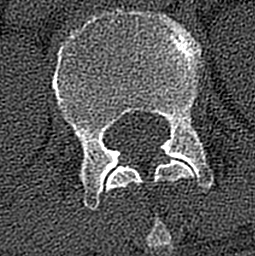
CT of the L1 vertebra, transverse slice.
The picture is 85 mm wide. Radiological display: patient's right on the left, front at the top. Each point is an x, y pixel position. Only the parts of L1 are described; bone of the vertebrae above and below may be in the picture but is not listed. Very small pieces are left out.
Of L1, the slice shows the vertebral body, both pedicles and both superior articular processes.
The vertebral body of L1 is at (117, 62).
The right pedicle of L1 is at (86, 140).
Position of the left pedicle of L1: (184, 126).
The right superior articular process of L1 is at (99, 161).
The left superior articular process of L1 is at (185, 147).